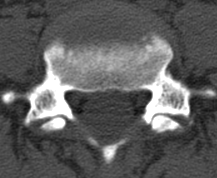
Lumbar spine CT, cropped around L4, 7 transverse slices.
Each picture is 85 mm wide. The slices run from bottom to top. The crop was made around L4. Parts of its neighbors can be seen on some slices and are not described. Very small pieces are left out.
Image 1, axial, parts of L4: both inferior articular processes.
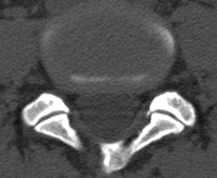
Image 2, axial, parts of L4: the vertebral body, both laminae, both inferior articular processes and the spinous process.
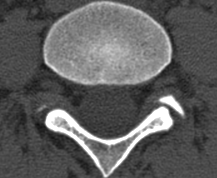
Image 3, axial, parts of L4: the vertebral body, both laminae, the left inferior articular process and the spinous process.
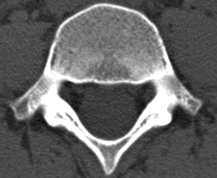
Image 4, axial, parts of L4: the vertebral body, both pedicles, both transverse processes, both laminae with the pars regions and the spinous process.
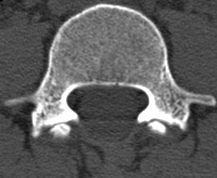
Image 5, axial, parts of L4: the vertebral body, both pedicles, both transverse processes, both superior articular processes and both laminae with the pars regions.
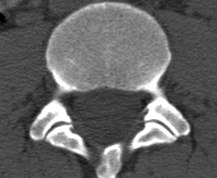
Image 6, axial, parts of L4: the vertebral body, both pedicles and both superior articular processes.
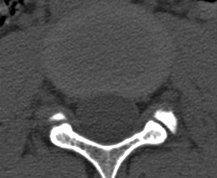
Image 7, axial, parts of L4: both superior articular processes.
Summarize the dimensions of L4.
On image 5 the right pedicle is about 12 mm wide and the left pedicle about 13 mm. On image 5 the pedicles lie about 31 mm apart. Midline anteroposterior diameter of the bony canal: about 21 mm. The body is about 50 mm wide and 32 mm deep at mid-height.